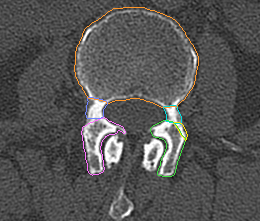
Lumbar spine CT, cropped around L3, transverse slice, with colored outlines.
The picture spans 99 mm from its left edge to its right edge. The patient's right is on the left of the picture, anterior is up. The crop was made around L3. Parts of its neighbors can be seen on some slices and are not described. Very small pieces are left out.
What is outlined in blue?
The right pedicle of L3.
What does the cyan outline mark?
The left pedicle of L3.
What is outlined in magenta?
The right superior articular process of L3.
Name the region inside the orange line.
The vertebral body of L3.
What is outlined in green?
The left superior articular process of L3.
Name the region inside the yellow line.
The left lamina and pars region of L3.